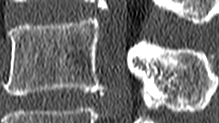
CT of the L4 vertebra, sagittal slice.
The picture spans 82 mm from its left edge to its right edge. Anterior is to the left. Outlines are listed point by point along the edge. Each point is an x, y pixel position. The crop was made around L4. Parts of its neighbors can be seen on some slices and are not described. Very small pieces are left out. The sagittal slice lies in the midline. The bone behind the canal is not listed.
Findings: The slice cuts L4 through the vertebral body. Body height: about 26 mm anterior, 24 mm central, 28 mm posterior. The bony canal measures about 12 mm from front to back in the midline.
Position of the vertebral body of L4: outline 86,18 97,18 100,24 96,64 105,87 103,95 71,88 29,95 8,95 3,90 3,82 9,78 9,28 20,23 75,23.